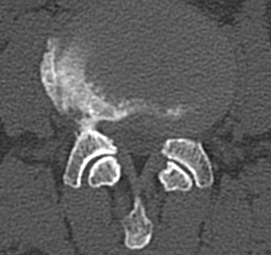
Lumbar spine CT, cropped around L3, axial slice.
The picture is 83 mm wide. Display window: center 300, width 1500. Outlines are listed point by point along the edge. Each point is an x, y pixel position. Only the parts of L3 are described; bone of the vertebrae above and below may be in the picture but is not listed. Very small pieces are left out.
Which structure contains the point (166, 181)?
The left lamina of L3.
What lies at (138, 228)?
The spinous process of L3.
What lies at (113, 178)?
The right lamina of L3.
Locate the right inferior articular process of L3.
Outline 110,154 115,154 118,160 115,168 97,188 88,186 87,173 91,166 99,158.
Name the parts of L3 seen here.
Both laminae, both inferior articular processes and the spinous process.